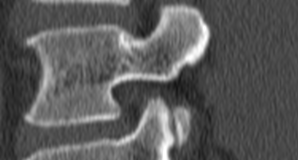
CT of the L4 vertebra, sagittal slice.
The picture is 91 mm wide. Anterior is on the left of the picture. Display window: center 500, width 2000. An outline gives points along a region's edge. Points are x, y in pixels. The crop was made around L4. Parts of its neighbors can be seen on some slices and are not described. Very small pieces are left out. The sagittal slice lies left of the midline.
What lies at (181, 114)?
The left inferior articular process of L4.
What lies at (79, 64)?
The vertebral body of L4.
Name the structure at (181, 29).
The left superior articular process of L4.
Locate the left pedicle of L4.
Outline 128,34 149,35 149,82 119,84 120,52 128,45.
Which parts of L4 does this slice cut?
The vertebral body, the left pedicle, the left superior articular process, the left lamina and pars region and the left inferior articular process.